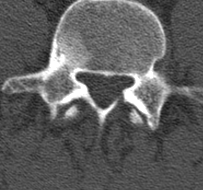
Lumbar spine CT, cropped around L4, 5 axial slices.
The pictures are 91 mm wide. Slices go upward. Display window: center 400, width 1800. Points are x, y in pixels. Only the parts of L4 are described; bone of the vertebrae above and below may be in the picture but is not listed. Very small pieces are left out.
Image 1, axial, parts of L4: right inferior articular process of L4 at (73, 111); left inferior articular process of L4 at (135, 118).
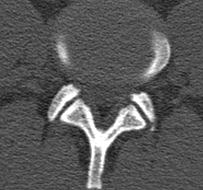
Image 2, axial, parts of L4: vertebral body of L4 at (161, 45); right lamina of L4 at (85, 121); left lamina of L4 at (122, 123); right inferior articular process of L4 at (69, 116); left inferior articular process of L4 at (139, 122); spinous process of L4 at (98, 150).
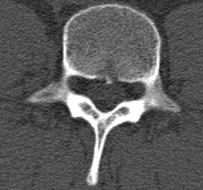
Image 3, axial, parts of L4: vertebral body of L4 at (109, 42); right pedicle of L4 at (61, 86); left pedicle of L4 at (153, 92); right transverse process of L4 at (38, 97); left transverse process of L4 at (166, 104); right lamina and pars region of L4 at (80, 106); left lamina and pars region of L4 at (131, 111); spinous process of L4 at (92, 177).
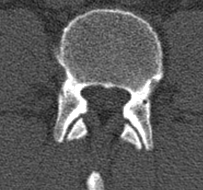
Image 4, axial, parts of L4: vertebral body of L4 at (113, 48); right pedicle of L4 at (68, 87); left pedicle of L4 at (144, 94); left transverse process of L4 at (188, 116); right superior articular process of L4 at (72, 107); left superior articular process of L4 at (138, 115); right lamina and pars region of L4 at (60, 98).
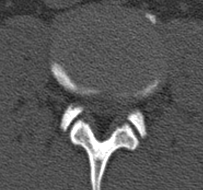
Image 5, axial, parts of L4: right superior articular process of L4 at (72, 112); left superior articular process of L4 at (136, 117).
On image 3 the right pedicle is about 3 mm wide and the left pedicle about 8 mm. The interpedicular distance on image 3 is about 33 mm. The bony canal measures about 12 mm from front to back in the midline. The body is about 44 mm wide and 35 mm deep at mid-height.